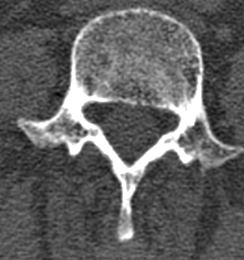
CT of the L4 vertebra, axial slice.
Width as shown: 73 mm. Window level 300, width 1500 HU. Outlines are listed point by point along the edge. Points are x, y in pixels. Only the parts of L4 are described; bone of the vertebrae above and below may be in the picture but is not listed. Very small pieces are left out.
Parts of L4 on this slice: the vertebral body, both pedicles, both transverse processes, both laminae with the pars regions and the spinous process. On this slice the right pedicle is about 6 mm wide and the left pedicle about 8 mm. On this slice the pedicles lie about 27 mm apart.
{"vertebral body of L4": "outline 128,7 169,14 193,30 204,60 204,107 178,114 89,104 67,91 79,28", "right pedicle of L4": "outline 67,91 89,101 83,109 87,119 102,129 52,124 51,118 61,107", "left pedicle of L4": "outline 198,108 203,108 213,136 199,138 170,134 180,122 177,114", "right transverse process of L4": "outline 19,116 29,120 51,120 54,134 50,142 46,146 31,144 18,127 16,119", "left transverse process of L4": "outline 209,136 238,146 243,152 220,167 205,169 198,161 198,150 202,146 200,142", "right lamina and pars region of L4": "outline 52,124 103,129 111,147 122,161 130,165 128,179 118,180 111,163 90,141 76,157 70,157 68,149 61,144 55,150 50,148 47,145 54,133", "left lamina and pars region of L4": "outline 163,133 202,139 198,151 199,162 194,161 190,165 184,165 176,152 170,152 153,161 145,169 141,180 129,180 130,166", "spinous process of L4": "outline 126,179 141,180 133,194 135,237 122,240 116,236 116,229 120,226 118,180"}